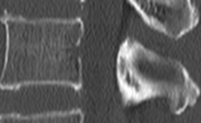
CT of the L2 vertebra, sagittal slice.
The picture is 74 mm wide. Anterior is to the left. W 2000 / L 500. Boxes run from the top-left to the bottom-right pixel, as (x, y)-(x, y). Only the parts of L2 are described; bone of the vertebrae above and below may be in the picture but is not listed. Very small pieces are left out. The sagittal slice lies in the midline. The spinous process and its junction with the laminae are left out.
The slice cuts L2 through the vertebral body. Body height: about 28 mm anterior, 24 mm central, 27 mm posterior. The bony canal measures about 13 mm from front to back in the midline.
The vertebral body of L2 is at box (0, 12)-(85, 92).